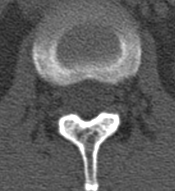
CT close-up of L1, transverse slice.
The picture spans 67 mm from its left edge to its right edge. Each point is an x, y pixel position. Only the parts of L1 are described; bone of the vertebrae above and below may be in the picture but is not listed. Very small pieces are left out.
- The slice cuts L1 through the vertebral body, both laminae and the spinous process.
Position of the vertebral body of L1: (45, 56).
Position of the right lamina of L1: (71, 125).
The left lamina of L1 is at (105, 124).
Position of the spinous process of L1: (89, 148).